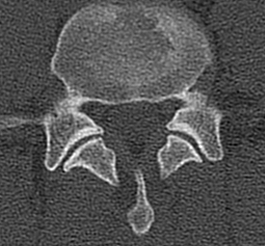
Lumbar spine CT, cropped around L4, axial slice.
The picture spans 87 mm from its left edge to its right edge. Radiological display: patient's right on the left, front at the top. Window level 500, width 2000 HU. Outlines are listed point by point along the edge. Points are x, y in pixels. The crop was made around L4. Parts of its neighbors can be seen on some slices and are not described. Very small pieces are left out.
Parts of L4 on this slice: both laminae, both inferior articular processes and the spinous process.
Right lamina of L4: outline 105,145 111,147 117,156 116,166 120,181 117,187 98,179 90,172.
Left lamina of L4, in 2 parts: outline 137,169 144,175 145,189 136,186; outline 165,143 183,165 167,179 159,175 156,162 156,153.
The right inferior articular process of L4 is at outline 93,136 102,136 106,145 93,169 90,172 77,167 66,171 64,162 72,151.
Position of the left inferior articular process of L4: outline 169,134 177,134 188,139 200,153 203,162 182,165 166,145 166,137.
Spinous process of L4: outline 138,187 146,188 156,211 156,220 152,228 143,236 134,234 126,217 126,211 134,202.